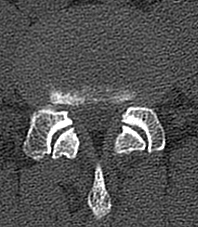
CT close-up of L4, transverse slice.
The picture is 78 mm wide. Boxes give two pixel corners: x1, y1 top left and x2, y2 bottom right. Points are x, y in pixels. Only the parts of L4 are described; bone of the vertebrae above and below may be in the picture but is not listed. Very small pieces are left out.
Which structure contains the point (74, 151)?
The right lamina of L4.
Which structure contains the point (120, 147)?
The left lamina of L4.
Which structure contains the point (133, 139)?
The left inferior articular process of L4.
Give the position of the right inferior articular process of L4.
Box x1=52 y1=127 x2=77 y2=159.
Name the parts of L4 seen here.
Both laminae, both inferior articular processes and the spinous process.